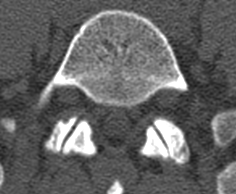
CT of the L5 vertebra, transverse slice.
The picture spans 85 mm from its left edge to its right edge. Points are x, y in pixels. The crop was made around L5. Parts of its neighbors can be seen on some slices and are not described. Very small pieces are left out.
Findings: Of L5, the slice shows the vertebral body, the right pedicle, the right transverse process, the right lamina and pars region, the left lamina and both inferior articular processes.
The vertebral body of L5 is at (122, 58).
Right pedicle of L5: (52, 86).
Position of the right transverse process of L5: (40, 100).
Right lamina and pars region of L5: (89, 147).
The left lamina of L5 is at (146, 152).
The right inferior articular process of L5 is at (82, 131).
Left inferior articular process of L5: (153, 139).